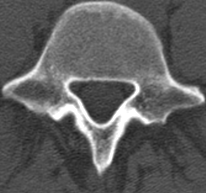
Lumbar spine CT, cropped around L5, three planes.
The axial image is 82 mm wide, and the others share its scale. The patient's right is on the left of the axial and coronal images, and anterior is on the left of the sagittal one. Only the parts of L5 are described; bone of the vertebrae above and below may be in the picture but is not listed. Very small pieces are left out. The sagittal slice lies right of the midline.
Image 1, axial, parts of L5: the vertebral body, both pedicles, both transverse processes, both laminae with the pars regions and the spinous process.
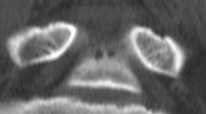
Image 2, coronal, parts of L5: the vertebral body, both pedicles and both transverse processes.
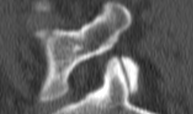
Image 3, sagittal, parts of L5: the vertebral body, the right pedicle, the right superior articular process, the right lamina and pars region and the right inferior articular process.
Midline anteroposterior diameter of the bony canal: about 16 mm.